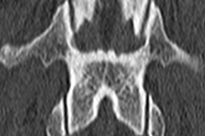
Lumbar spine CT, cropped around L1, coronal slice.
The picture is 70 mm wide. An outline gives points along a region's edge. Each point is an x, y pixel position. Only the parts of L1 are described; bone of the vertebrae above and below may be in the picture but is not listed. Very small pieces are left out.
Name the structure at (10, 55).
The right transverse process of L1.
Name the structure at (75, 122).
The right inferior articular process of L1.
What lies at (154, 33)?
The left superior articular process of L1.
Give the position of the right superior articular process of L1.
Outline 63,0 69,0 70,3 75,35 72,39 61,41 52,36 48,26 58,5.